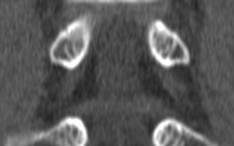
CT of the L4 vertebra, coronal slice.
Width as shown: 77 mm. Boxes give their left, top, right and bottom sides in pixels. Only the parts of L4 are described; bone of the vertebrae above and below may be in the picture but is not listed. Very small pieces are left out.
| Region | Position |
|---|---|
| right pedicle of L4 | box left=49, top=19, right=97, bottom=72 |
| left pedicle of L4 | box left=146, top=19, right=191, bottom=69 |
Of L4, the slice shows both pedicles. On this slice the pedicles lie about 19 mm apart.